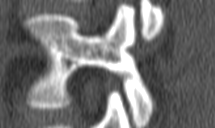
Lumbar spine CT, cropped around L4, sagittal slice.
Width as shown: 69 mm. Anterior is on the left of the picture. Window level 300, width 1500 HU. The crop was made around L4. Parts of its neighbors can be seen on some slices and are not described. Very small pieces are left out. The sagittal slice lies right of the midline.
Parts of L4 on this slice: the vertebral body, the right pedicle, the right superior articular process, the right lamina and pars region and the right inferior articular process.